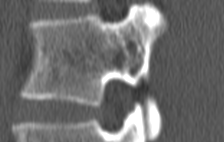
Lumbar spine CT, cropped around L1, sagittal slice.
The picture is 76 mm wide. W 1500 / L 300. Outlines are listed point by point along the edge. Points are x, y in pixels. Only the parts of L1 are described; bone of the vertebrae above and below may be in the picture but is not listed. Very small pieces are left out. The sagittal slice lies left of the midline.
Parts of L1 on this slice: the vertebral body, the left pedicle, the left superior articular process, the left lamina and pars region and the left inferior articular process.
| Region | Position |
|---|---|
| vertebral body of L1 | outline 86,14 99,15 105,22 101,68 107,82 101,105 91,108 74,102 21,99 19,91 32,66 28,25 34,20 65,20 |
| left pedicle of L1 | outline 105,22 119,22 121,36 119,79 112,82 105,81 101,69 101,40 |
| left superior articular process of L1 | outline 134,2 153,3 168,21 165,34 153,49 141,43 131,42 124,33 121,20 |
| left lamina and pars region of L1 | outline 119,22 129,40 150,46 152,49 148,83 144,80 137,86 132,86 119,80 121,65 |
| left inferior articular process of L1 | outline 146,102 158,105 163,115 161,134 156,140 150,140 147,133 144,111 |